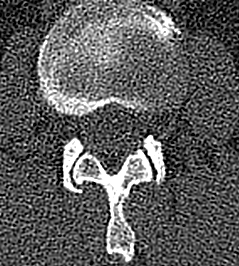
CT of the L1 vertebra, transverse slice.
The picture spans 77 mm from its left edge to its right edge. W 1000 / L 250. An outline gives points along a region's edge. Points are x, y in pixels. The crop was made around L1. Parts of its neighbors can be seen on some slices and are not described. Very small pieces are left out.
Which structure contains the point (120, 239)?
The spinous process of L1.
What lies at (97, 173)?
The right lamina of L1.
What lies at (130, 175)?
The left lamina of L1.
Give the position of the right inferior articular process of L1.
Outline 85,151 94,155 87,171 87,181 79,187 80,191 70,191 63,185 63,174 69,172.